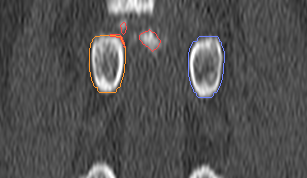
Lumbar spine CT, cropped around L2, coronal slice, with outlines drawn in.
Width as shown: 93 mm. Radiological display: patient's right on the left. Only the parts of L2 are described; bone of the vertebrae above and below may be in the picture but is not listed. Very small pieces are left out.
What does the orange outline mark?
The right pedicle of L2.
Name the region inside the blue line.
The left pedicle of L2.
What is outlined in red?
The vertebral body of L2.